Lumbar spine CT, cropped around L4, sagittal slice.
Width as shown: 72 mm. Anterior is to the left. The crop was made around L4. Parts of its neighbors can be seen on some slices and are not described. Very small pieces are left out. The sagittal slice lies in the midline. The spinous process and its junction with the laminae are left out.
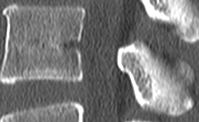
Parts of L4 on this slice: the vertebral body. The body is about 29 mm high at the front, 26 mm centrally and 27 mm at the back. The bony canal measures about 14 mm from front to back in the midline.